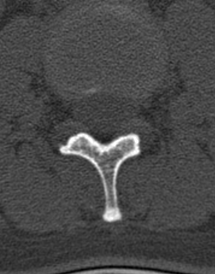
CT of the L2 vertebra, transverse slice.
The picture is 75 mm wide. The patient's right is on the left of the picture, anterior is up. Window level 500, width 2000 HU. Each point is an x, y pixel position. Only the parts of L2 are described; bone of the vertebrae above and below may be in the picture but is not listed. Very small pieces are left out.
The slice cuts L2 through both laminae and the spinous process.
{"right lamina of L2": "(83, 145)", "left lamina of L2": "(124, 147)", "spinous process of L2": "(108, 173)"}